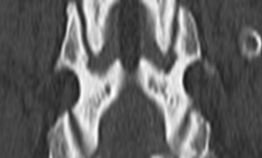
CT close-up of L4, coronal slice.
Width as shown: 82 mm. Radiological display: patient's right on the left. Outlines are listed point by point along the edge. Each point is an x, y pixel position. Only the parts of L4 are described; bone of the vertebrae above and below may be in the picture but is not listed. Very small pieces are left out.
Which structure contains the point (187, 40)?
The left superior articular process of L4.
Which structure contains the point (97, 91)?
The right lamina and pars region of L4.
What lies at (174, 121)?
The left inferior articular process of L4.
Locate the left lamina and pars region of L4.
Outline (201, 46) (203, 60) (189, 66) (184, 80) (185, 88) (192, 100) (191, 109) (177, 108) (168, 113) (164, 121) (154, 104) (145, 96) (137, 83) (139, 58) (146, 55) (158, 66) (166, 70) (171, 66) (174, 56) (196, 55).
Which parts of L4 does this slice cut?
The left transverse process, both superior articular processes, both laminae with the pars regions and both inferior articular processes.